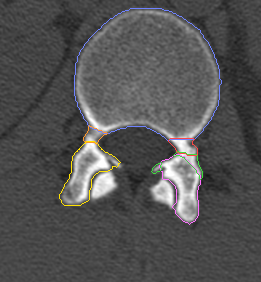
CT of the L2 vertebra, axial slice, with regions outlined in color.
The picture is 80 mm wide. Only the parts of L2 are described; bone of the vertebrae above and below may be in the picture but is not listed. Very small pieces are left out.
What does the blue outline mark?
The vertebral body of L2.
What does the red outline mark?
The left pedicle of L2.
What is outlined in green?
The left lamina and pars region of L2.
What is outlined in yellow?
The right superior articular process of L2.
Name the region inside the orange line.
The right pedicle of L2.
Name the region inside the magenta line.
The left superior articular process of L2.